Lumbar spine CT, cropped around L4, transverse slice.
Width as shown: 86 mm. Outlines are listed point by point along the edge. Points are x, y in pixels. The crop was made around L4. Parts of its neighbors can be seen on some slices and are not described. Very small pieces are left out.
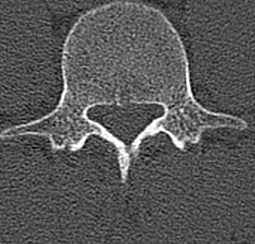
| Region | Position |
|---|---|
| vertebral body of L4 | outline 115,0 161,8 180,32 191,67 191,86 180,95 162,105 91,108 61,94 61,50 73,21 |
| right pedicle of L4 | outline 61,94 91,107 88,113 90,120 58,120 54,122 52,111 |
| left pedicle of L4 | outline 191,86 201,105 198,117 160,119 164,111 161,105 |
| right transverse process of L4 | outline 51,112 54,114 54,123 49,140 40,136 28,135 9,140 0,138 0,133 5,128 35,120 |
| left transverse process of L4 | outline 201,106 222,114 243,118 249,128 242,131 220,128 204,132 198,118 |
| right lamina and pars region of L4 | outline 57,120 94,120 103,124 126,143 126,165 118,164 116,151 96,135 93,135 79,151 62,151 53,154 49,137 52,125 |
| left lamina and pars region of L4 | outline 179,117 199,118 204,131 200,144 188,145 185,150 179,150 167,135 159,134 148,137 142,142 139,157 126,166 126,144 128,145 151,121 156,118 176,119 |
| spinous process of L4 | outline 119,165 130,165 127,182 125,184 122,184 121,181 |
Of L4, the slice shows the vertebral body, both pedicles, both transverse processes, both laminae with the pars regions and the spinous process. On this slice the pedicles lie about 25 mm apart.